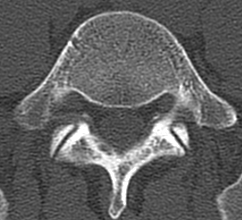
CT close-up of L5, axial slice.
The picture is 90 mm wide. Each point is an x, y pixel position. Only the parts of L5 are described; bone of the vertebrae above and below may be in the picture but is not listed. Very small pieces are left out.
Findings: The slice cuts L5 through the vertebral body, both pedicles, both transverse processes, both laminae with the pars regions, both inferior articular processes and the spinous process.
Vertebral body of L5: (118, 59).
Right pedicle of L5: (51, 94).
Position of the left pedicle of L5: (192, 97).
Right transverse process of L5: (29, 110).
Left transverse process of L5: (217, 112).
Position of the right lamina and pars region of L5: (89, 150).
Position of the left lamina and pars region of L5: (154, 145).
The right inferior articular process of L5 is at (66, 151).
The left inferior articular process of L5 is at (175, 149).
Spinous process of L5: (120, 183).